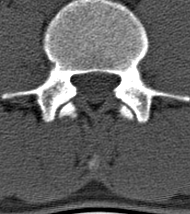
Lumbar spine CT, cropped around L3, 5 axial slices.
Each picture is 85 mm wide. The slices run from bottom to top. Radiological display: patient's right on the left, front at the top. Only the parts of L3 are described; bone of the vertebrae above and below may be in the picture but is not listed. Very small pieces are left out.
Image 1, axial, parts of L3: both inferior articular processes.
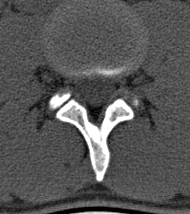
Image 2, axial, parts of L3: the vertebral body, both laminae, both inferior articular processes and the spinous process.
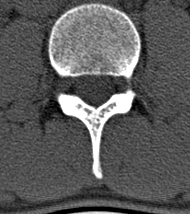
Image 3, axial, parts of L3: the vertebral body, the left pedicle, the right lamina, the left lamina and pars region and the spinous process.
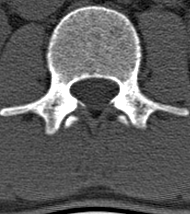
Image 4, axial, parts of L3: the vertebral body, both pedicles, both transverse processes, both superior articular processes and both laminae with the pars regions.
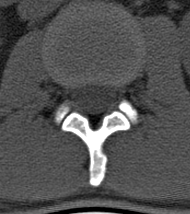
Image 5, axial, parts of L3: both superior articular processes.
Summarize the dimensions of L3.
On image 4 the right pedicle is about 9 mm wide. The bony canal measures about 14 mm from front to back in the midline. The body is about 40 mm wide and 31 mm deep at mid-height.